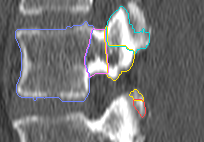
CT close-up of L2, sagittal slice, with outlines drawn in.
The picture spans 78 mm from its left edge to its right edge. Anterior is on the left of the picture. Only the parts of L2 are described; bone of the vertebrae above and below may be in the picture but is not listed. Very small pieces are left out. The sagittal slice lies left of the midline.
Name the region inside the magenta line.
The left pedicle of L2.
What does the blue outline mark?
The vertebral body of L2.
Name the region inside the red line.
The left inferior articular process of L2.
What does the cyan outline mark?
The left superior articular process of L2.
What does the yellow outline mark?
The left lamina and pars region of L2.